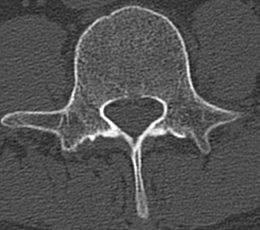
CT close-up of L4, three planes.
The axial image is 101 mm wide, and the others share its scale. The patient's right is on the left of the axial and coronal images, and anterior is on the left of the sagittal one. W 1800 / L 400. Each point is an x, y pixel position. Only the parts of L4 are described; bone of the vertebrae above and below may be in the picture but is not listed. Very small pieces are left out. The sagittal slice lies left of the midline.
Image 1, axial, parts of L4: vertebral body of L4 at (134, 52); right pedicle of L4 at (79, 105); left pedicle of L4 at (187, 101); right transverse process of L4 at (47, 121); left transverse process of L4 at (217, 116); right lamina and pars region of L4 at (71, 133); left lamina and pars region of L4 at (195, 126); spinous process of L4 at (142, 207).
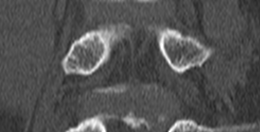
Image 2, coronal, parts of L4: vertebral body of L4 at (112, 33); right pedicle of L4 at (86, 54); left pedicle of L4 at (181, 52).
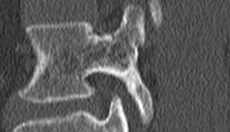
Image 3, sagittal, parts of L4: vertebral body of L4 at (62, 50); left pedicle of L4 at (102, 50); left superior articular process of L4 at (132, 27); left lamina and pars region of L4 at (125, 63); left inferior articular process of L4 at (145, 110).
Summary: Widths on image 1: right pedicle about 15 mm, left pedicle about 14 mm. On image 1 the pedicles lie about 22 mm apart. The bony canal measures about 14 mm from front to back in the midline.